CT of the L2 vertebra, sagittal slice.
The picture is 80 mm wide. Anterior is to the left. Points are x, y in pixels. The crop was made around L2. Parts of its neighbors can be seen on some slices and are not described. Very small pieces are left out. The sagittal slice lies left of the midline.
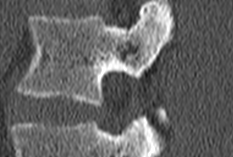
- Of L2, the slice shows the vertebral body, the left pedicle, the left superior articular process, the left lamina and pars region and the left inferior articular process.
Position of the vertebral body of L2: (68, 61).
The left pedicle of L2 is at (116, 43).
Left superior articular process of L2: (155, 24).
Left lamina and pars region of L2: (140, 58).
Position of the left inferior articular process of L2: (161, 115).